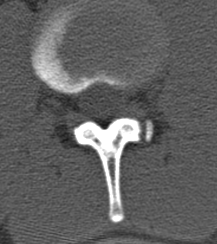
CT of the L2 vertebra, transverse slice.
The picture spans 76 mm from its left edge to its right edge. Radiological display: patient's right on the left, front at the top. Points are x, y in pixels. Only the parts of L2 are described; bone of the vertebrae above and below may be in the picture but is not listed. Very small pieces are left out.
Findings: The slice cuts L2 through the vertebral body, both laminae and the spinous process.
Vertebral body of L2: (47, 67).
Position of the right lamina of L2: (87, 134).
Left lamina of L2: (121, 131).
The spinous process of L2 is at (111, 162).